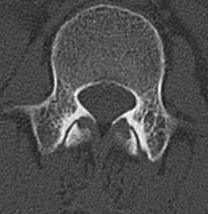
CT close-up of L2, axial slice.
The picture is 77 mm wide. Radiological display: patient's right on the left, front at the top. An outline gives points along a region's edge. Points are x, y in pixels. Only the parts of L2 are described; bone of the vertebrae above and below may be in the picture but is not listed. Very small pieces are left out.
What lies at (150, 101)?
The left pedicle of L2.
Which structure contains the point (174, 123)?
The left transverse process of L2.
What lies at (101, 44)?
The vertebral body of L2.
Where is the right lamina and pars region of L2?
Outline 44,101 82,104 95,120 86,117 78,118 78,113 73,110 65,111 45,129 36,141 32,133 32,122 39,117.
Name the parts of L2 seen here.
The vertebral body, both pedicles, both transverse processes, both superior articular processes and both laminae with the pars regions.
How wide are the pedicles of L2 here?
Widths on this slice: right pedicle about 10 mm, left pedicle about 10 mm.